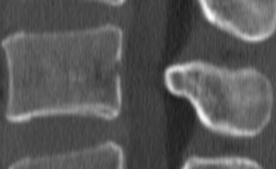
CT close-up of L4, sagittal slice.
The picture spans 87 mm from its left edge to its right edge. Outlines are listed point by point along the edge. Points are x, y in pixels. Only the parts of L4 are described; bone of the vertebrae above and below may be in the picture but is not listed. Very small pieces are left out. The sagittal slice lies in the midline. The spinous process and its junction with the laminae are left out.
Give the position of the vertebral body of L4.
Outline (105, 21) (116, 21) (125, 31) (121, 90) (126, 117) (33, 117) (32, 126) (6, 126) (9, 83) (2, 37) (14, 30) (82, 30).
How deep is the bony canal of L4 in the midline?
The bony canal measures about 14 mm from front to back in the midline.